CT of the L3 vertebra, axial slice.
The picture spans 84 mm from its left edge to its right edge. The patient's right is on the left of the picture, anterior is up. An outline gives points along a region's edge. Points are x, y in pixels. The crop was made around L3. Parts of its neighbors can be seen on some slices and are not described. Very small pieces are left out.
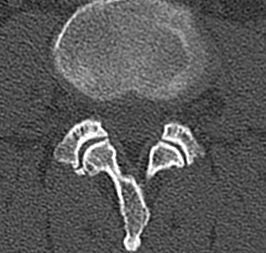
{"right lamina of L3": "outline 108,139 117,150 123,173 134,176 134,183 114,185 104,173 90,175", "left lamina of L3": "outline 159,141 174,168 146,179 147,152", "right inferior articular process of L3": "outline 103,132 108,135 108,142 96,166 90,174 77,174 85,148 98,140", "left inferior articular process of L3": "outline 162,140 175,145 186,156 186,164 182,169 173,167 170,163 160,143", "spinous process of L3": "outline 130,183 140,183 143,186 146,201 151,210 150,221 142,236 141,247 132,252 124,249 122,243 125,232 115,192 116,184"}
Of L3, the slice shows both laminae, both inferior articular processes and the spinous process.